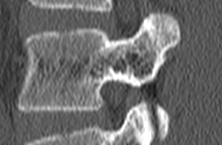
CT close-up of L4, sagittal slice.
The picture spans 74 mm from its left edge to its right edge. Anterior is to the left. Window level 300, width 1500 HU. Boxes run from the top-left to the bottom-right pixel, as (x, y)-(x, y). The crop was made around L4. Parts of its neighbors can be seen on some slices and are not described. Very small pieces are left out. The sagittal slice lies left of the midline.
Findings: The slice cuts L4 through the vertebral body, the left pedicle, the left superior articular process, the left lamina and pars region and the left inferior articular process.
Position of the vertebral body of L4: box (17, 29)-(114, 113).
The left pedicle of L4 is at box (105, 37)-(130, 83).
The left superior articular process of L4 is at box (133, 14)-(182, 56).
Position of the left lamina and pars region of L4: box (130, 36)-(166, 86).
Left inferior articular process of L4: box (156, 106)-(169, 141).